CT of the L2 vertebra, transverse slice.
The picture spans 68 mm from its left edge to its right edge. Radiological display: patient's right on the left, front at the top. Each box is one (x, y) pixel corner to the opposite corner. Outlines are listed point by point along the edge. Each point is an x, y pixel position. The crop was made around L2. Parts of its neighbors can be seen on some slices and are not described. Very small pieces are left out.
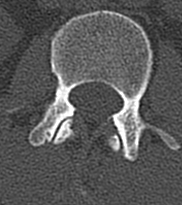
Vertebral body of L2: box (49, 10) to (153, 95).
Position of the right pedicle of L2: box (55, 82) to (75, 100).
The left pedicle of L2 is at box (120, 93) to (143, 112).
The left transverse process of L2 is at outline 151,126 169,132 177,139 181,148 177,151 169,149.
Position of the right superior articular process of L2: box (28, 104) to (74, 147).
The left superior articular process of L2 is at box (112, 109) to (140, 161).
Position of the right lamina and pars region of L2: outline 55,98 57,99 60,99 61,100 70,100 70,102 75,107 75,111 74,109 70,105 68,104 56,104 52,106 47,111 45,114 45,111 46,110 47,106 49,105.
The left lamina and pars region of L2 is at outline 126,109 139,112 142,119 149,125 139,139 138,128 135,121 132,115.
- The slice cuts L2 through the vertebral body, both pedicles, the left transverse process, both superior articular processes and both laminae with the pars regions.